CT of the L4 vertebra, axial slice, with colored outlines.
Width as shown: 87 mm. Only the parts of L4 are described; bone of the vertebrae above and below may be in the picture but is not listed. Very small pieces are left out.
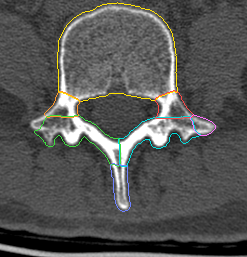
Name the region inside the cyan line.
The left lamina and pars region of L4.
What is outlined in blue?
The spinous process of L4.
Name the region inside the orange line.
The right pedicle of L4.
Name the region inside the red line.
The left pedicle of L4.
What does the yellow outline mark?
The vertebral body of L4.
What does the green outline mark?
The right lamina and pars region of L4.
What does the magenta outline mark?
The left transverse process of L4.